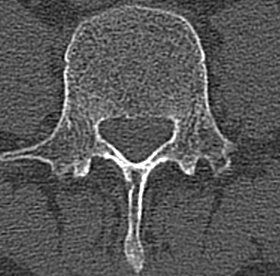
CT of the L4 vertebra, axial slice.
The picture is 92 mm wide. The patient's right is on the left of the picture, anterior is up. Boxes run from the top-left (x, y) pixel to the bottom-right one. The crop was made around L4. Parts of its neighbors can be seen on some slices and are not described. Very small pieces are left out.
Parts of L4 on this slice: the vertebral body, both pedicles, the right transverse process, both laminae with the pars regions and the spinous process. Width of the right pedicle on this slice: about 13 mm.
Vertebral body of L4: box (62, 4) to (211, 124).
The right pedicle of L4 is at box (50, 110) to (105, 143).
The left pedicle of L4 is at box (168, 113) to (226, 142).
Position of the right transverse process of L4: box (0, 137) to (52, 163).
Right lamina and pars region of L4: box (45, 140) to (136, 187).
Left lamina and pars region of L4: box (136, 139) to (232, 187).
Position of the spinous process of L4: box (122, 185) to (146, 275).